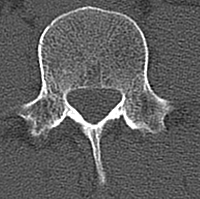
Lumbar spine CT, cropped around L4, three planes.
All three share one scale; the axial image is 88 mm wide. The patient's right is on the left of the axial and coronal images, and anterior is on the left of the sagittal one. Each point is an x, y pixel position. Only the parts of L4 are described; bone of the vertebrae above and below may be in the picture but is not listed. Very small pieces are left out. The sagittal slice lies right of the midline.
Image 1, axial, parts of L4: vertebral body of L4 at (89, 47); right pedicle of L4 at (47, 96); left pedicle of L4 at (144, 92); right transverse process of L4 at (24, 111); left transverse process of L4 at (164, 107); right lamina and pars region of L4 at (44, 117); left lamina and pars region of L4 at (144, 116); spinous process of L4 at (95, 143).
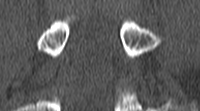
Image 2, coronal, parts of L4: vertebral body of L4 at (68, 19); right pedicle of L4 at (52, 42); left pedicle of L4 at (136, 40).
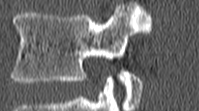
Image 3, sagittal, parts of L4: vertebral body of L4 at (51, 47); right pedicle of L4 at (96, 41); right superior articular process of L4 at (128, 18); right lamina and pars region of L4 at (115, 46); right inferior articular process of L4 at (133, 85).
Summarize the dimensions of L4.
Widths on image 1: right pedicle about 12 mm, left pedicle about 14 mm. The interpedicular distance on image 1 is about 24 mm.